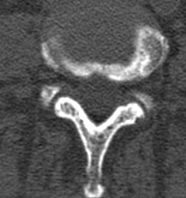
CT of the L4 vertebra, transverse slice.
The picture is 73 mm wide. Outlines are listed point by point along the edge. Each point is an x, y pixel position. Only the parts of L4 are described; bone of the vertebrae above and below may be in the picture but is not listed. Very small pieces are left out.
- Of L4, the slice shows the vertebral body, both laminae, both inferior articular processes and the spinous process.
The vertebral body of L4 is at outline (145, 24) (169, 39) (169, 51) (162, 66) (142, 82) (120, 85) (96, 75) (79, 82) (48, 68) (41, 54) (41, 41) (52, 35) (63, 39) (76, 59) (126, 62) (133, 51) (134, 30).
Right lamina of L4: outline (66, 97) (75, 100) (93, 123) (99, 124) (97, 141) (82, 141) (73, 121) (58, 117).
Left lamina of L4: outline (127, 103) (133, 104) (135, 123) (131, 126) (123, 127) (112, 141) (97, 141) (99, 124) (103, 123) (114, 112) (116, 107).
The right inferior articular process of L4 is at outline (59, 96) (66, 96) (66, 99) (58, 116) (53, 112) (51, 104) (54, 104) (55, 99).
The left inferior articular process of L4 is at outline (132, 101) (140, 103) (144, 107) (145, 117) (143, 119) (135, 119).
Spinous process of L4: outline (82, 141) (111, 141) (103, 159) (103, 197) (85, 197) (82, 195) (82, 186) (87, 180) (84, 172) (87, 154).